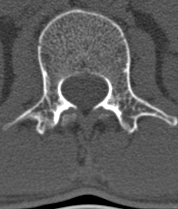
CT of the L1 vertebra, three planes.
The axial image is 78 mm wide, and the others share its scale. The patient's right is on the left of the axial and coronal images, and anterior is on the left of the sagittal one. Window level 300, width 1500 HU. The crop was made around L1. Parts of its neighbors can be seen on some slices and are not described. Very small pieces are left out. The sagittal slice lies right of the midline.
Image 1, axial, parts of L1: the vertebral body, both pedicles, both transverse processes, both superior articular processes and both laminae with the pars regions.
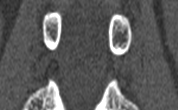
Image 2, coronal, parts of L1: both pedicles.
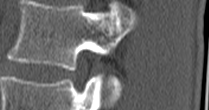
Image 3, sagittal, parts of L1: the vertebral body, the right pedicle, the right superior articular process, the right lamina and pars region and the right inferior articular process.
Summary: On image 1 the right pedicle is about 8 mm wide and the left pedicle about 10 mm. The interpedicular distance on image 1 is about 19 mm.